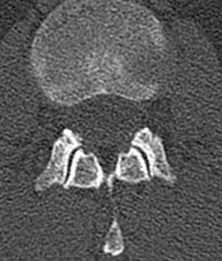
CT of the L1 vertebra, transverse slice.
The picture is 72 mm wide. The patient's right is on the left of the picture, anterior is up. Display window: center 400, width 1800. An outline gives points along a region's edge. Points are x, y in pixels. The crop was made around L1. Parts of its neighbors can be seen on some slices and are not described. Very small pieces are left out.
Of L1, the slice shows both laminae, both inferior articular processes and the spinous process.
The right lamina of L1 is at outline 91,153 97,155 105,172 110,173 110,187 104,184 99,189 77,189 72,186 80,178.
Left lamina of L1: outline 120,152 127,152 143,182 131,184 115,178 110,187 110,173 115,167.
The right inferior articular process of L1 is at outline 80,150 91,154 84,172 74,185 64,187 75,152.
Left inferior articular process of L1: outline 130,147 136,148 144,156 152,173 150,180 141,178 133,167 127,155.
Spinous process of L1: outline 115,218 125,239 125,251 118,257 106,255 102,251 106,232.